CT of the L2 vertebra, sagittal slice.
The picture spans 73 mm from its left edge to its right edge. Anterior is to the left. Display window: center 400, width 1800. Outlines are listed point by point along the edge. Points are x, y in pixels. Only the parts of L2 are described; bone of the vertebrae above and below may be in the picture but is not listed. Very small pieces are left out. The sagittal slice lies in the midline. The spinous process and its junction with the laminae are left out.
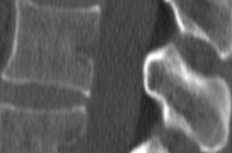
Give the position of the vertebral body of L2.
Outline 13,0 35,0 53,8 84,8 99,2 102,26 90,50 94,59 90,98 56,85 5,85 0,80 12,45.
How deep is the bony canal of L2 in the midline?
The bony canal measures about 15 mm from front to back in the midline.